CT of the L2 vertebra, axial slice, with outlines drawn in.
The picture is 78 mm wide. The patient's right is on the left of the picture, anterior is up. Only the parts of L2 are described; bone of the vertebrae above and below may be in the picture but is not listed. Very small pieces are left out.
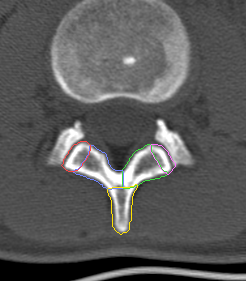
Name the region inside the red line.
The right inferior articular process of L2.
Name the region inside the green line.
The left lamina of L2.
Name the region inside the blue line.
The right lamina of L2.
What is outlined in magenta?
The left inferior articular process of L2.
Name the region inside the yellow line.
The spinous process of L2.